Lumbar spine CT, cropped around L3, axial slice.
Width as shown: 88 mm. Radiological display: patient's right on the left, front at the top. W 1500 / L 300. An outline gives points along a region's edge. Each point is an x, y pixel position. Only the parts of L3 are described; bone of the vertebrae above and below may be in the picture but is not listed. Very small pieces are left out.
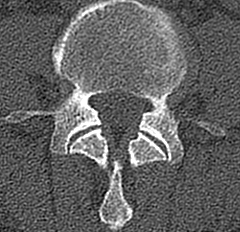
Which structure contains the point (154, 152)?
The left inferior articular process of L3.
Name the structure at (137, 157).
The left lamina of L3.
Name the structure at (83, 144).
The right inferior articular process of L3.
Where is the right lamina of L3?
Outline 101,132 108,139 108,160 110,165 108,166 111,169 111,163 114,160 118,160 120,163 119,174 110,176 105,170 88,158.
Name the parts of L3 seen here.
Both laminae, both inferior articular processes and the spinous process.